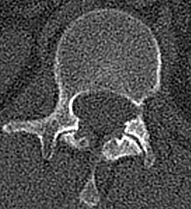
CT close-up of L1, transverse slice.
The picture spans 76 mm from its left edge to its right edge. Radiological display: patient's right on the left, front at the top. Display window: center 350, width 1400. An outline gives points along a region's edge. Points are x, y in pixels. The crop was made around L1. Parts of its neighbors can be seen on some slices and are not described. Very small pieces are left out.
Position of the vertebral body of L1: outline 94,8 130,12 157,35 163,54 161,90 142,107 106,92 74,102 59,99 52,66 56,43 69,19.
The right pedicle of L1 is at outline 58,99 73,102 73,111 52,113.
Position of the right transverse process of L1: outline 36,119 45,119 42,132 37,136 23,132 5,133 1,129 4,123 14,120 22,122.
Right superior articular process of L1: outline 72,112 80,119 78,130 62,134 57,142 56,154 51,160 43,158 40,152 39,140 43,133 42,130 46,129 59,116.
The left superior articular process of L1 is at outline 132,119 136,119 138,124 149,133 151,147 156,159 150,169 143,163 144,157 141,154 139,155 140,145 137,140 124,131 124,123.
Position of the right lamina and pars region of L1: outline 65,111 73,111 71,113 66,113 64,115 60,116 47,129 44,129 42,130 43,122 45,120 44,118 47,117 53,112 64,112.
The slice cuts L1 through the vertebral body, the right pedicle, the right transverse process, both superior articular processes and the right lamina and pars region.